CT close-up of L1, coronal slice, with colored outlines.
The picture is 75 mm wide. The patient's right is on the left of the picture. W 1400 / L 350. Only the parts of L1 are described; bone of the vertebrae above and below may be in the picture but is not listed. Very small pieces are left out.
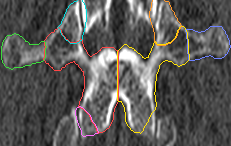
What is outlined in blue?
The left transverse process of L1.
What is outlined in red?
The right lamina and pars region of L1.
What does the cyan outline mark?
The right superior articular process of L1.
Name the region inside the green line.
The right transverse process of L1.
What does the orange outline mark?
The left superior articular process of L1.
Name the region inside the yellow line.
The left lamina and pars region of L1.
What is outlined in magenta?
The right inferior articular process of L1.